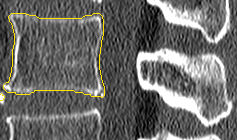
CT close-up of L2, sagittal slice, with colored outlines.
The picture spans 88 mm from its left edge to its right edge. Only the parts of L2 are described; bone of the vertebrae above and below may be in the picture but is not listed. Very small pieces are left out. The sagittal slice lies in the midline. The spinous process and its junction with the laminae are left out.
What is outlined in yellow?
The vertebral body of L2.